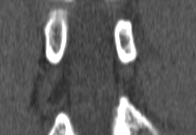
CT close-up of L2, coronal slice.
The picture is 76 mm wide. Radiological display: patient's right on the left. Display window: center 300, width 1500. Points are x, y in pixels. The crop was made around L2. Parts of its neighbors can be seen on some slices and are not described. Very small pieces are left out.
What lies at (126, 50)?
The left pedicle of L2.
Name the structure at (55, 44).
The right pedicle of L2.
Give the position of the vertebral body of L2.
(57, 21).
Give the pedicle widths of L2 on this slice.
On this slice the right pedicle is about 9 mm wide and the left pedicle about 8 mm.